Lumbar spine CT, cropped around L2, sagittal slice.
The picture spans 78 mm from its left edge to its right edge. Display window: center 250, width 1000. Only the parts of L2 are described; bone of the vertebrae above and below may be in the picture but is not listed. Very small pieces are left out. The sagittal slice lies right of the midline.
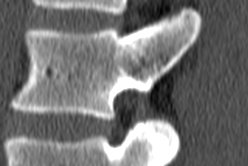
Findings: The slice cuts L2 through the vertebral body, the right pedicle, the right superior articular process and the right lamina and pars region.